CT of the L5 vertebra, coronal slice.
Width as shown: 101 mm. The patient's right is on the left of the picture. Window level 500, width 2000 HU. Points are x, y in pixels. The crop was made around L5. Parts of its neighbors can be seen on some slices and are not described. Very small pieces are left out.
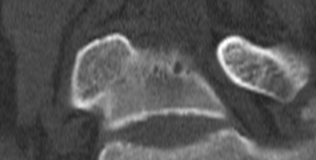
Of L5, the slice shows the vertebral body, both pedicles and the left transverse process.
Vertebral body of L5: (150, 81).
The right pedicle of L5 is at (94, 58).
The left pedicle of L5 is at (250, 66).
The left transverse process of L5 is at (293, 76).